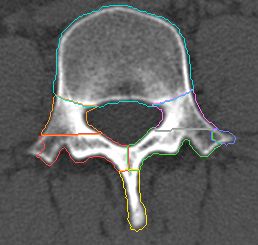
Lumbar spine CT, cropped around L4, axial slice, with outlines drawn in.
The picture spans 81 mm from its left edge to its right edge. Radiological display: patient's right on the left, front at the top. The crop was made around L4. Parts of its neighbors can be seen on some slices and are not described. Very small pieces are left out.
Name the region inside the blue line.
The left transverse process of L4.
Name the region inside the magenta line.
The left pedicle of L4.
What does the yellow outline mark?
The spinous process of L4.
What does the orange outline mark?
The right pedicle of L4.
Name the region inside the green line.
The left lamina and pars region of L4.
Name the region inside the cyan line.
The vertebral body of L4.
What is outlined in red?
The right lamina and pars region of L4.